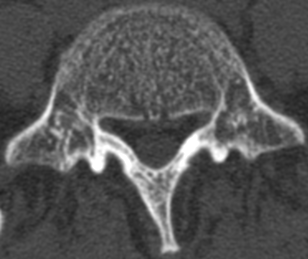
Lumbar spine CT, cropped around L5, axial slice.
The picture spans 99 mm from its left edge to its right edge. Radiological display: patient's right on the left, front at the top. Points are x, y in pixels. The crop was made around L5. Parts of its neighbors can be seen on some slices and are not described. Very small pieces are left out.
The slice cuts L5 through the vertebral body, both pedicles, both transverse processes, both laminae with the pars regions and the spinous process.
Position of the vertebral body of L5: (153, 61).
Right pedicle of L5: (55, 116).
Position of the left pedicle of L5: (249, 110).
The right transverse process of L5 is at (31, 145).
Position of the left transverse process of L5: (276, 130).
Position of the right lamina and pars region of L5: (94, 146).
Position of the left lamina and pars region of L5: (218, 141).
The spinous process of L5 is at (159, 204).